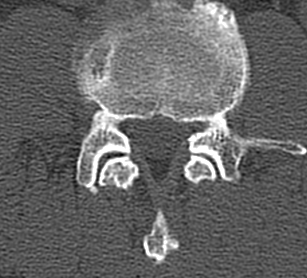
Lumbar spine CT, cropped around L3, transverse slice.
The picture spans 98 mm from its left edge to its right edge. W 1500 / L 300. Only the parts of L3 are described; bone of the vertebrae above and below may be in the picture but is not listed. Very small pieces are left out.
Findings: Parts of L3 on this slice: both laminae, both inferior articular processes and the spinous process.